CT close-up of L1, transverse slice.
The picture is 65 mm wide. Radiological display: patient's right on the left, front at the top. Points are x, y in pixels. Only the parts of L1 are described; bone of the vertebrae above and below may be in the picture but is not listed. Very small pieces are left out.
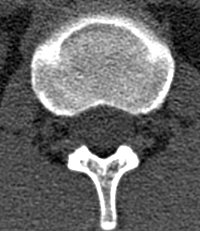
- Of L1, the slice shows the vertebral body, both laminae and the spinous process.
Vertebral body of L1: (103, 57).
Position of the right lamina of L1: (82, 159).
The left lamina of L1 is at (124, 159).
Spinous process of L1: (106, 186).